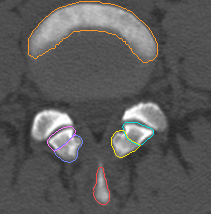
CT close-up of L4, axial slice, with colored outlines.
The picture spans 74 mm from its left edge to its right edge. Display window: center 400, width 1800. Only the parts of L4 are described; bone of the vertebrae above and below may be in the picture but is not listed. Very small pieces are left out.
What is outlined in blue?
The right lamina of L4.
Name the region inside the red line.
The spinous process of L4.
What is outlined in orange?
The vertebral body of L4.
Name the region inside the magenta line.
The right inferior articular process of L4.
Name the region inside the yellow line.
The left lamina of L4.
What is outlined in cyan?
The left inferior articular process of L4.